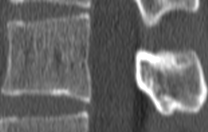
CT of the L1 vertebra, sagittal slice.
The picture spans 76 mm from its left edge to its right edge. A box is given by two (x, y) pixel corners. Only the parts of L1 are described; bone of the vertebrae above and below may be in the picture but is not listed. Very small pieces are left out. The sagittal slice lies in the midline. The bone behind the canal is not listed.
Of L1, the slice shows the vertebral body. Body height: about 28 mm anterior, 27 mm central, 33 mm posterior. Midline anteroposterior diameter of the bony canal: about 16 mm.
The vertebral body of L1 is at box (1, 13)-(92, 104).